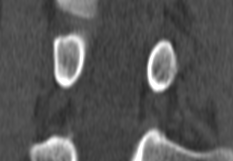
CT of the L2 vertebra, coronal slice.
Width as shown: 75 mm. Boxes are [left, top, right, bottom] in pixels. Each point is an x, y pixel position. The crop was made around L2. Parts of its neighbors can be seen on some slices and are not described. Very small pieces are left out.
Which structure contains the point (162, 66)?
The left pedicle of L2.
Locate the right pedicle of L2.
Box [52, 32, 87, 89].
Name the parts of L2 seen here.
Both pedicles.
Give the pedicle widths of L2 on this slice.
Widths on this slice: right pedicle about 12 mm, left pedicle about 11 mm.